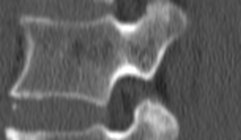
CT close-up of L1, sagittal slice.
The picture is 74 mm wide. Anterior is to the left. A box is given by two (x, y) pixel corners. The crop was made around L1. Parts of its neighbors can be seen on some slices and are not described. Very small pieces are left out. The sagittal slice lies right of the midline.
The slice cuts L1 through the vertebral body, the right pedicle, the right superior articular process and the right lamina and pars region.
The vertebral body of L1 is at box (9, 12)-(117, 106).
Right pedicle of L1: box (110, 20)-(132, 84).
Position of the right superior articular process of L1: box (131, 0)-(189, 45).
Right lamina and pars region of L1: box (129, 24)-(168, 81).